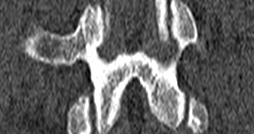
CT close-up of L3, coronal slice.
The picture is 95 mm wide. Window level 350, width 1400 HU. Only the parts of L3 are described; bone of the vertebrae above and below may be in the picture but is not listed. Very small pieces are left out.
- Of L3, the slice shows the right transverse process, both superior articular processes, both laminae with the pars regions and both inferior articular processes.